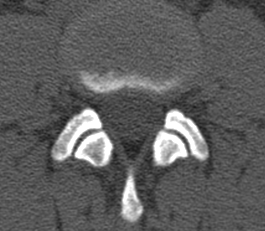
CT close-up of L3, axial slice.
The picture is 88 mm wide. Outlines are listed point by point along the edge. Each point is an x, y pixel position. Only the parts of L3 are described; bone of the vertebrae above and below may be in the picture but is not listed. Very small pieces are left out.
- Parts of L3 on this slice: both laminae, both inferior articular processes and the spinous process.
Position of the right lamina of L3: outline 106,136 114,144 111,162 104,168 95,168 89,163.
The left lamina of L3 is at outline 156,136 166,153 175,162 170,166 154,166 152,144.
Right inferior articular process of L3: outline 99,130 104,130 107,136 93,159 89,163 76,159 74,153 80,142 87,135.
Left inferior articular process of L3: outline 161,129 175,133 184,141 189,154 187,158 176,161 169,158 157,135.
Position of the spinous process of L3: outline 128,177 135,180 138,196 144,205 144,213 136,223 128,223 121,216 121,195.